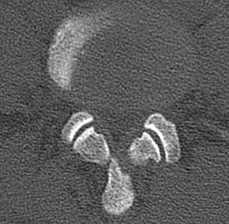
CT of the L4 vertebra, transverse slice.
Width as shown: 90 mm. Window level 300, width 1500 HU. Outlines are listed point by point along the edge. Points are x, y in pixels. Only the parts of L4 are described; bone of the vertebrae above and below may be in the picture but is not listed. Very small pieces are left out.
Position of the vertebral body of L4: outline 110,8 121,10 124,19 114,23 87,44 86,53 79,58 72,87 62,89 47,71 49,48 56,29 69,15.
Right lamina of L4: outline 96,132 103,134 106,138 112,156 116,158 116,168 109,169 107,165 102,166 86,162 81,158 81,154 92,143.
The left lamina of L4 is at outline 139,137 150,160 145,164 133,165 128,157 128,148 132,141.
Right inferior articular process of L4: outline 89,126 95,127 96,134 90,147 84,154 79,155 73,150 74,140.
Position of the left inferior articular process of L4: outline 142,132 150,133 158,143 162,154 161,161 155,162 150,159 144,150 140,140.
Position of the spinous process of L4: outline 120,167 130,175 136,196 126,213 112,215 103,208 102,194 108,170.
Parts of L4 on this slice: the vertebral body, both laminae, both inferior articular processes and the spinous process.